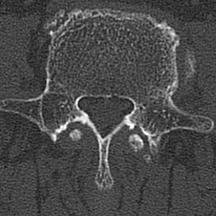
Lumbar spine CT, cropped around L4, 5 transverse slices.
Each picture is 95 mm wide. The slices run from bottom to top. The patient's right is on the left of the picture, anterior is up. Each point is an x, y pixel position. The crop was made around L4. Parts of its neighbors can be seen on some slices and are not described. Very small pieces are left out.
Image 1, axial, parts of L4: right inferior articular process of L4 at (75, 134); left inferior articular process of L4 at (135, 141).
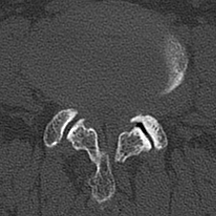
Image 2, axial, parts of L4: vertebral body of L4 at (177, 61); right lamina of L4 at (88, 140); left lamina of L4 at (127, 147); right inferior articular process of L4 at (79, 126); left inferior articular process of L4 at (142, 140); spinous process of L4 at (103, 184).
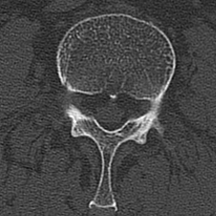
Image 3, axial, parts of L4: vertebral body of L4 at (118, 54); right pedicle of L4 at (66, 105); left pedicle of L4 at (155, 108); right lamina and pars region of L4 at (82, 125); left lamina and pars region of L4 at (135, 129); spinous process of L4 at (104, 197).
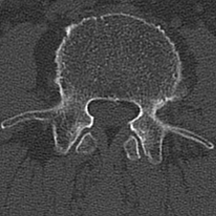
Image 4, axial, parts of L4: vertebral body of L4 at (116, 57); right pedicle of L4 at (69, 103); left pedicle of L4 at (147, 111); right transverse process of L4 at (46, 115); left transverse process of L4 at (171, 129); right superior articular process of L4 at (63, 143); left superior articular process of L4 at (152, 148); right lamina and pars region of L4 at (62, 119); left lamina and pars region of L4 at (159, 128).
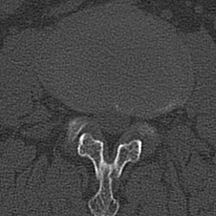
Image 5, axial, parts of L4: right superior articular process of L4 at (75, 126); left superior articular process of L4 at (144, 130).
On image 4 the right pedicle is about 13 mm wide and the left pedicle about 8 mm. The interpedicular distance on image 4 is about 22 mm. The body is about 52 mm wide and 38 mm deep at mid-height.